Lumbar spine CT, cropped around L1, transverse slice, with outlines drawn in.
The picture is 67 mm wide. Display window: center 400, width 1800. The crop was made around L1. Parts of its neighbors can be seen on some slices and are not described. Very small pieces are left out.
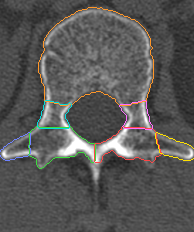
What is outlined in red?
The left lamina and pars region of L1.
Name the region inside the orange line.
The vertebral body of L1.
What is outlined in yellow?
The left transverse process of L1.
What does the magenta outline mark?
The left pedicle of L1.
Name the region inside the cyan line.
The right pedicle of L1.
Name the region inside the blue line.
The right transverse process of L1.
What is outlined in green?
The right lamina and pars region of L1.